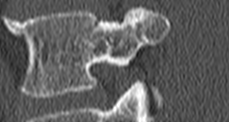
CT of the L4 vertebra, sagittal slice.
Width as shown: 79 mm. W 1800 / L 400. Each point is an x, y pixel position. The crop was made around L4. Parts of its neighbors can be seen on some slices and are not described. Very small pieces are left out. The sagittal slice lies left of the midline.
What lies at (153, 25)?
The left superior articular process of L4.
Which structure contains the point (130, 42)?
The left lamina and pars region of L4.
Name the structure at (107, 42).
The left pedicle of L4.
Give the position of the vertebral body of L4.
(61, 46).
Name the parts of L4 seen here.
The vertebral body, the left pedicle, the left superior articular process and the left lamina and pars region.